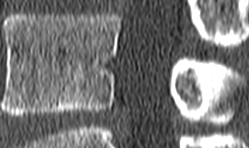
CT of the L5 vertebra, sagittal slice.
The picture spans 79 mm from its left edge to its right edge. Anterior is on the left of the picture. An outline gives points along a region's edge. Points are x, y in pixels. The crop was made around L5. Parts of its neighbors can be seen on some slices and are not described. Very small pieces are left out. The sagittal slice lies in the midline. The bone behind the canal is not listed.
- Of L5, the slice shows the vertebral body.
- Body height: about 33 mm anterior, 30 mm central, 31 mm posterior.
- Midline anteroposterior diameter of the bony canal: about 18 mm.
Vertebral body of L5: outline (7, 14) (118, 14) (119, 47) (106, 66) (115, 71) (113, 112) (3, 115).